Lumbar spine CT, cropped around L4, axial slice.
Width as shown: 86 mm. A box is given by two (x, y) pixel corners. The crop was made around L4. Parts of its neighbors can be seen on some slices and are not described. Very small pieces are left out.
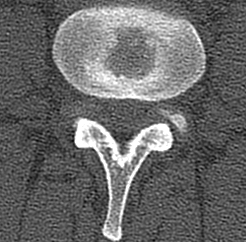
- Parts of L4 on this slice: the vertebral body, both laminae and the spinous process.
The vertebral body of L4 is at box (52, 2)-(206, 102).
Right lamina of L4: box (73, 118)-(120, 170).
Left lamina of L4: box (119, 123)-(174, 170).
Position of the spinous process of L4: box (101, 169)-(138, 241).